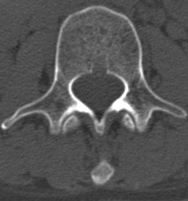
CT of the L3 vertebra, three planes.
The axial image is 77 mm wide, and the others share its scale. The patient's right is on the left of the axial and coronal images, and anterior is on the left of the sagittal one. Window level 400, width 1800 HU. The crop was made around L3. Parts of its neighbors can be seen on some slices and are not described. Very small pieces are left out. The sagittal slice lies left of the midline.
Image 1, axial, parts of L3: the vertebral body, both pedicles, both transverse processes, both superior articular processes, both laminae with the pars regions and the spinous process.
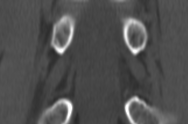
Image 2, coronal, parts of L3: the vertebral body and both pedicles.
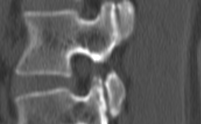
Image 3, sagittal, parts of L3: the vertebral body, the left pedicle, the left superior articular process, the left lamina and pars region and the left inferior articular process.
On image 1 the right pedicle is about 9 mm wide and the left pedicle about 11 mm. On image 1 the pedicles lie about 21 mm apart.